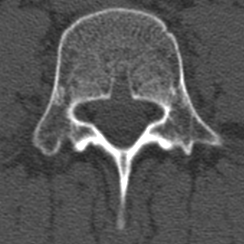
Lumbar spine CT, cropped around L4, axial slice.
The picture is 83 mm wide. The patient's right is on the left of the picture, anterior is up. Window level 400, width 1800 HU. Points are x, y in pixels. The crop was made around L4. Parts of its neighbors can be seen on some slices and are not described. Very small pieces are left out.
Vertebral body of L4: (116, 52).
Position of the right pedicle of L4: (60, 110).
Left pedicle of L4: (179, 110).
The right transverse process of L4 is at (36, 137).
Left transverse process of L4: (205, 135).
The right lamina and pars region of L4 is at (81, 137).
The left lamina and pars region of L4 is at (168, 137).
Position of the spinous process of L4: (124, 173).
Of L4, the slice shows the vertebral body, both pedicles, both transverse processes, both laminae with the pars regions and the spinous process. On this slice the right pedicle is about 10 mm wide and the left pedicle about 11 mm.